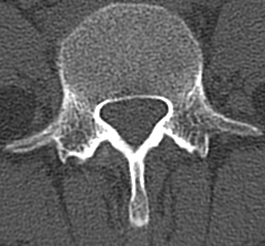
CT close-up of L5, transverse slice.
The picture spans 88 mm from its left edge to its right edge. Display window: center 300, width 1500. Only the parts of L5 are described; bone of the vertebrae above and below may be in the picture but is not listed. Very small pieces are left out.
The slice cuts L5 through the vertebral body, both pedicles, both transverse processes, both superior articular processes, both laminae with the pars regions and the spinous process.